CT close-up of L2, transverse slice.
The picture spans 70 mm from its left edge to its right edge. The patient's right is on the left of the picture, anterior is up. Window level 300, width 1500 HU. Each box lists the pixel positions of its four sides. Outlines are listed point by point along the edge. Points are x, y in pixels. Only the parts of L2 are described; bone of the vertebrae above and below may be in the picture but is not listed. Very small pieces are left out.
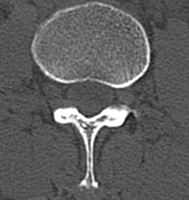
Position of the vertebral body of L2: box left=30, top=1, right=151, bottom=89.
Position of the right lamina of L2: box left=53, top=106, right=92, bottom=143.
Left lamina of L2: outline (110, 106) (127, 106) (136, 110) (139, 116) (130, 113) (121, 127) (104, 127) (98, 133) (95, 142) (90, 142) (92, 116).
Position of the spinous process of L2: box left=79, top=142, right=98, bottom=189.
The slice cuts L2 through the vertebral body, both laminae and the spinous process.